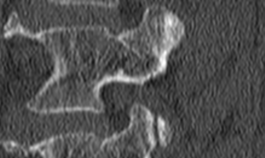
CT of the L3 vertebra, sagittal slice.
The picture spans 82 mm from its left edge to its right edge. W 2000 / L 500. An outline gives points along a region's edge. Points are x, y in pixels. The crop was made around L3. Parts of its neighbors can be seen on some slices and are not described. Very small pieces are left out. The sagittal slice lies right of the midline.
Of L3, the slice shows the vertebral body, the right pedicle, the right superior articular process, the right lamina and pars region and the right inferior articular process.
Position of the vertebral body of L3: outline (10, 15) (17, 15) (24, 25) (33, 29) (92, 22) (110, 28) (102, 60) (107, 84) (103, 91) (106, 105) (103, 113) (37, 115) (26, 110) (26, 101) (50, 73) (52, 66) (35, 41) (19, 36) (4, 38) (3, 27).
The right pedicle of L3 is at outline (119, 30) (133, 30) (133, 82) (129, 85) (116, 82) (107, 85) (103, 53) (111, 32).
The right superior articular process of L3 is at outline (147, 4) (164, 4) (183, 25) (168, 61) (152, 56) (135, 30).
The right lamina and pars region of L3 is at outline (133, 30) (153, 56) (168, 61) (168, 72) (164, 80) (151, 82) (143, 87) (133, 84).
The right inferior articular process of L3 is at outline (158, 113) (166, 115) (174, 123) (173, 141) (167, 148) (160, 147) (157, 143).